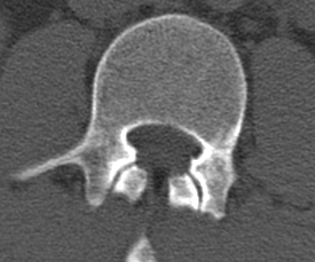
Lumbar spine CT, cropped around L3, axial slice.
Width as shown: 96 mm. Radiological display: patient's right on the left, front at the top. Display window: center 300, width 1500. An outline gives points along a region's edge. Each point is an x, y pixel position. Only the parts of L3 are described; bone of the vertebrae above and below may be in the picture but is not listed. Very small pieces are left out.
Of L3, the slice shows the vertebral body, both pedicles, the right transverse process, both superior articular processes and both laminae with the pars regions.
The vertebral body of L3 is at outline (168, 12) (212, 24) (236, 47) (247, 77) (242, 130) (196, 141) (173, 128) (131, 130) (91, 114) (94, 71) (110, 42) (125, 27).
Position of the right pedicle of L3: outline (93, 111) (132, 128) (127, 138) (99, 136) (83, 139).
Left pedicle of L3: outline (238, 129) (241, 133) (236, 144) (233, 162) (200, 154) (202, 151) (198, 139) (229, 135).
Position of the right transverse process of L3: outline (80, 141) (76, 164) (51, 170) (28, 180) (14, 178) (24, 168) (59, 154).
Right superior articular process of L3: outline (118, 144) (129, 144) (137, 152) (136, 162) (117, 176) (104, 204) (92, 209) (85, 202) (85, 173) (99, 155).
The left superior articular process of L3 is at outline (196, 157) (203, 157) (215, 165) (228, 185) (226, 217) (223, 220) (214, 220) (208, 214) (200, 213) (202, 195) (189, 173) (189, 161).
Right lamina and pars region of L3: outline (98, 136) (127, 138) (138, 152) (128, 144) (119, 144) (100, 155) (85, 174) (76, 164) (80, 141).
Left lamina and pars region of L3: outline (200, 154) (233, 162) (238, 178) (228, 191) (220, 171) (206, 159) (199, 157).